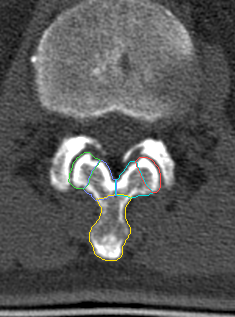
CT of the L1 vertebra, axial slice, with regions outlined in color.
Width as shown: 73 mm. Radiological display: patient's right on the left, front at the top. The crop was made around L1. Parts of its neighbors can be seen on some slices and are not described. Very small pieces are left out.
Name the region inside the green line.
The right inferior articular process of L1.
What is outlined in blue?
The right lamina of L1.
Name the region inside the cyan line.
The left lamina of L1.
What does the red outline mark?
The left inferior articular process of L1.
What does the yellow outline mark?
The spinous process of L1.